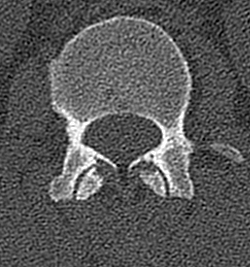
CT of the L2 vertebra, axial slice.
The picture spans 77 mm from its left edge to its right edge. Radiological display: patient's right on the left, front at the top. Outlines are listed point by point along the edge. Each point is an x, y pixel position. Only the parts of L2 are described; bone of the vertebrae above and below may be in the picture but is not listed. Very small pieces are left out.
Findings: Parts of L2 on this slice: the vertebral body, both pedicles, the left transverse process, both superior articular processes and the left lamina and pars region. On this slice the left pedicle is about 8 mm wide.
Position of the vertebral body of L2: outline (121, 13) (163, 24) (182, 48) (194, 75) (185, 118) (156, 125) (112, 116) (86, 126) (51, 109) (48, 61) (84, 24).
Position of the right pedicle of L2: outline (65, 121) (89, 125) (81, 144) (69, 146).
The left pedicle of L2 is at outline (180, 116) (185, 118) (186, 134) (190, 142) (162, 141) (156, 123) (168, 122).
The left transverse process of L2 is at outline (213, 142) (226, 143) (236, 147) (240, 150) (243, 161) (236, 162) (225, 155) (213, 151) (208, 147).
Position of the right superior articular process of L2: outline (81, 145) (92, 146) (107, 162) (100, 161) (80, 177) (74, 194) (77, 198) (55, 201) (49, 195) (49, 184) (60, 173) (66, 156).
Left superior articular process of L2: outline (160, 142) (168, 144) (187, 167) (195, 188) (192, 199) (169, 196) (163, 174) (147, 161) (147, 152).
The left lamina and pars region of L2 is at outline (161, 141) (193, 144) (189, 171) (177, 154) (167, 144).